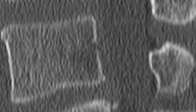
Lumbar spine CT, cropped around L5, sagittal slice.
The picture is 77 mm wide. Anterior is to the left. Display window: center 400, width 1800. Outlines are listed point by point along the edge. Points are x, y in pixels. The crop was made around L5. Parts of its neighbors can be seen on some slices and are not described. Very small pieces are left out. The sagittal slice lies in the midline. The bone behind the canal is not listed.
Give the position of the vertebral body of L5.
Outline 71,14 97,17 106,83 12,103 8,53 0,37 4,25 56,22.
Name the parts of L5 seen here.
The vertebral body.
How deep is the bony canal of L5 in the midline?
The bony canal measures about 17 mm from front to back in the midline.